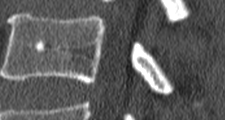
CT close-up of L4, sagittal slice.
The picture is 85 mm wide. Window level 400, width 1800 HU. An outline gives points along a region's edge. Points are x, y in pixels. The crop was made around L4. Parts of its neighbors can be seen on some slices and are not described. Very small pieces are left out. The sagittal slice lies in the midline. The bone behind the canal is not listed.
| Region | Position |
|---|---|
| vertebral body of L4 | outline (21, 13) (56, 18) (102, 16) (106, 27) (96, 82) (83, 85) (71, 78) (53, 77) (15, 83) (1, 78) (9, 35) (6, 19) |
The slice cuts L4 through the vertebral body. Body height: about 26 mm anterior, 22 mm central, 26 mm posterior. Midline anteroposterior diameter of the bony canal: about 12 mm.